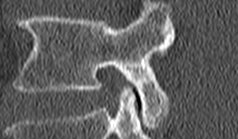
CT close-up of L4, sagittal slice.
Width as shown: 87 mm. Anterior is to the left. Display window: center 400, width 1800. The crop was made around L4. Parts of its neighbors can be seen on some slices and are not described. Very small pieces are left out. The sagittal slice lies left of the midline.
Of L4, the slice shows the vertebral body, the left pedicle, the left superior articular process, the left lamina and pars region and the left inferior articular process.